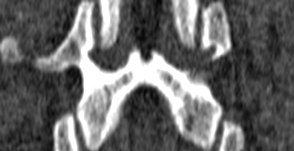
Lumbar spine CT, cropped around L4, coronal slice.
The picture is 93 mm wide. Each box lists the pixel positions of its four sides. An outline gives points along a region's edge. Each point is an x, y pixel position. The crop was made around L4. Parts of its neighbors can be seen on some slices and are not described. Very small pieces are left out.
The slice cuts L4 through the right transverse process, both superior articular processes, both laminae with the pars regions and both inferior articular processes.
The right transverse process of L4 is at box left=0, top=36, right=47, bottom=68.
Right superior articular process of L4: box left=68, top=0, right=96, bottom=56.
Left superior articular process of L4: box left=199, top=2, right=232, bottom=54.
The right lamina and pars region of L4 is at outline (68, 34) (70, 44) (78, 54) (82, 56) (90, 52) (94, 61) (107, 71) (120, 66) (131, 47) (140, 49) (147, 60) (147, 87) (136, 90) (127, 100) (122, 120) (111, 134) (105, 120) (97, 112) (76, 109) (81, 95) (81, 76) (73, 65) (61, 73) (42, 68) (47, 55).
The left lamina and pars region of L4 is at box left=147, top=50, right=222, bottom=135.
The right inferior articular process of L4 is at box left=75, top=109, right=110, bottom=150.
Left inferior articular process of L4: box left=184, top=106, right=222, bottom=150.